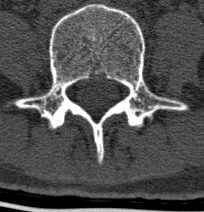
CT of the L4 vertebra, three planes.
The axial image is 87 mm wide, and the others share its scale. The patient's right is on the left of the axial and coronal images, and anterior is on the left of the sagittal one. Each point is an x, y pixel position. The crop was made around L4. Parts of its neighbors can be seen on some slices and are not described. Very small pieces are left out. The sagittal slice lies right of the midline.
Image 1, axial, parts of L4: vertebral body of L4 at (96, 40); right pedicle of L4 at (57, 88); left pedicle of L4 at (138, 88); right transverse process of L4 at (30, 103); left transverse process of L4 at (163, 103); right superior articular process of L4 at (53, 124); right lamina and pars region of L4 at (58, 107); left lamina and pars region of L4 at (137, 110); spinous process of L4 at (99, 142).
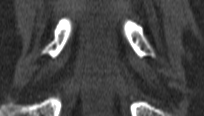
Image 2, coronal, parts of L4: right pedicle of L4 at (63, 29); left pedicle of L4 at (133, 32).
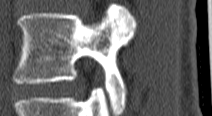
Image 3, sagittal, parts of L4: vertebral body of L4 at (49, 53); right pedicle of L4 at (87, 46); right superior articular process of L4 at (118, 22); right lamina and pars region of L4 at (107, 56); right inferior articular process of L4 at (117, 91).
Widths on image 1: right pedicle about 8 mm, left pedicle about 9 mm. On image 1 the pedicles lie about 26 mm apart.